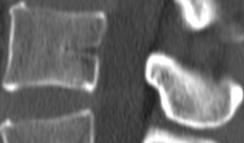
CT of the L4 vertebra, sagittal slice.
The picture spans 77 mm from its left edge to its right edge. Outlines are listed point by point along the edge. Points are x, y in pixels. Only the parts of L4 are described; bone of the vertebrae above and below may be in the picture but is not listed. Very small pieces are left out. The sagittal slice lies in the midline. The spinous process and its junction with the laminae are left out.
Parts of L4 on this slice: the vertebral body. Body height: about 30 mm anterior, 24 mm central, 28 mm posterior.
Position of the vertebral body of L4: outline 18,0 29,0 34,11 83,11 111,5 93,98 80,88 0,91 9,34 6,5.